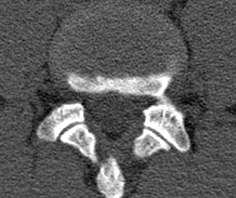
Lumbar spine CT, cropped around L5, axial slice.
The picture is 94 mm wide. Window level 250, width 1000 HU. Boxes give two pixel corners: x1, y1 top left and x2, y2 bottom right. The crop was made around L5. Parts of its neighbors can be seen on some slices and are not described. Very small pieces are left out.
Vertebral body of L5: box x1=67 y1=73 x2=170 y2=97.
The left pedicle of L5 is at box x1=158 y1=94 x2=175 y2=105.
Right superior articular process of L5: box x1=34 y1=101 x2=86 y2=143.
Left superior articular process of L5: box x1=143 y1=102 x2=192 y2=153.
Findings: The slice cuts L5 through the vertebral body, the left pedicle and both superior articular processes.